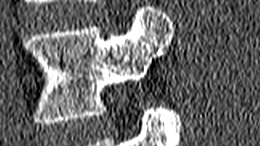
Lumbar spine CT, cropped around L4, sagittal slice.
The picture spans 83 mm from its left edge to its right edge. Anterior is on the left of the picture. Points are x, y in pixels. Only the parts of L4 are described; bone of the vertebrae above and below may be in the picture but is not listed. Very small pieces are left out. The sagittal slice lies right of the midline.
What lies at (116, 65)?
The right pedicle of L4.
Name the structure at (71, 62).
The vertebral body of L4.
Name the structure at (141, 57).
The right lamina and pars region of L4.
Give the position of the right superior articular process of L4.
(151, 27).
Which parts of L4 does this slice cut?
The vertebral body, the right pedicle, the right superior articular process and the right lamina and pars region.